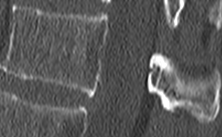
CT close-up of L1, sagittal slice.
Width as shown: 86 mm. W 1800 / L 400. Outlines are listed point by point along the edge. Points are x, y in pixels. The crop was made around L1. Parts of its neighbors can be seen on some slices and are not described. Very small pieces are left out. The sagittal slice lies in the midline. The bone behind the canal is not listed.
The slice cuts L1 through the vertebral body.
{"vertebral body of L1": "outline 12,3 62,14 110,15 101,53 103,82 94,98 60,85 13,80 0,69 8,47"}